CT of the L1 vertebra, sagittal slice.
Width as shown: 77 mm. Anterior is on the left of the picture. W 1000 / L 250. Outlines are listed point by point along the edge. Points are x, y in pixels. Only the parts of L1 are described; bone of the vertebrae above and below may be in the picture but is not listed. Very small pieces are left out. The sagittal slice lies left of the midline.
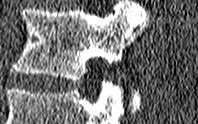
Parts of L1 on this slice: the vertebral body, the left pedicle, the left superior articular process, the left lamina and pars region and the left inferior articular process.
Position of the vertebral body of L1: outline 27,8 50,12 83,10 89,14 82,44 85,70 79,82 11,71 26,41 21,12.
The left pedicle of L1 is at outline 89,13 103,18 105,57 91,57 85,61 82,43.
The left superior articular process of L1 is at outline 120,0 139,3 151,16 146,33 131,43 124,36 117,34 107,20 115,4.
The left lamina and pars region of L1 is at outline 103,18 107,18 118,34 125,36 131,42 130,47 124,50 120,61 110,63 104,58 105,36.
Left inferior articular process of L1: outline 130,87 139,91 141,98 139,110 134,115 129,115 128,110.